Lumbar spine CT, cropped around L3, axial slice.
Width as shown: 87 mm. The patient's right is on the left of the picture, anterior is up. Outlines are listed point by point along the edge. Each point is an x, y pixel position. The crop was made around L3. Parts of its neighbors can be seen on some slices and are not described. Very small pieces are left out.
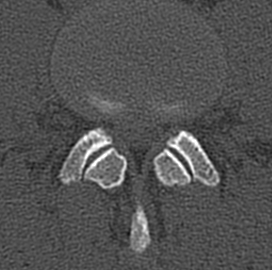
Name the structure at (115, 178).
The right lamina of L3.
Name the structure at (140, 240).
The spinous process of L3.
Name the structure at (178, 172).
The left inferior articular process of L3.
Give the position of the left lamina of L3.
Outline 163,151 175,187 162,186 154,174 153,158.
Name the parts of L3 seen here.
Both laminae, both inferior articular processes and the spinous process.